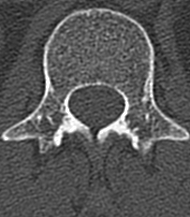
CT of the L1 vertebra, transverse slice.
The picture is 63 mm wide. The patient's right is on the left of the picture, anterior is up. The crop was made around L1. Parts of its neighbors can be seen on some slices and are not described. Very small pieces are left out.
The slice cuts L1 through the vertebral body, both pedicles, both transverse processes and both laminae with the pars regions.